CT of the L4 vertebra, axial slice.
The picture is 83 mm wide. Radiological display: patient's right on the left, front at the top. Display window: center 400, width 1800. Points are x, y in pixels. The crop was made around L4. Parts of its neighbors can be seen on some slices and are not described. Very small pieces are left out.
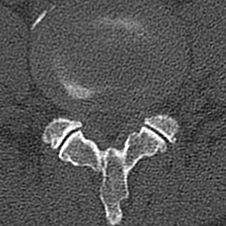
{"right lamina of L4": "(88, 154)", "left lamina of L4": "(134, 149)", "right inferior articular process of L4": "(68, 149)", "left inferior articular process of L4": "(155, 141)", "spinous process of L4": "(113, 189)"}
The slice cuts L4 through both laminae, both inferior articular processes and the spinous process.